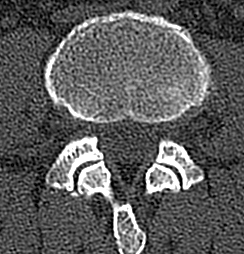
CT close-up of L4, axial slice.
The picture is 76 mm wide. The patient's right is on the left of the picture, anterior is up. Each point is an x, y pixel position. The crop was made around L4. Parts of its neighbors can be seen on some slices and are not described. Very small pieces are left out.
Findings: Of L4, the slice shows the vertebral body and both superior articular processes.
Vertebral body of L4: (125, 65).
Right superior articular process of L4: (60, 174).
The left superior articular process of L4 is at (174, 154).